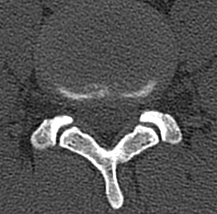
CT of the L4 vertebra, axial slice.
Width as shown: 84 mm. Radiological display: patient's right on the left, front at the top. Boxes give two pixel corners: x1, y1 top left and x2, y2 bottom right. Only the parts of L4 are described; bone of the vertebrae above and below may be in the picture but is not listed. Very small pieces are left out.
Of L4, the slice shows both laminae, both inferior articular processes and the spinous process.
The right lamina of L4 is at box x1=67 y1=130 x2=111 y2=162.
The left lamina of L4 is at box x1=111 y1=129 x2=148 y2=161.
Right inferior articular process of L4: box x1=58 y1=125 x2=80 y2=149.
Position of the left inferior articular process of L4: box x1=135 y1=124 x2=160 y2=148.
The spinous process of L4 is at box x1=91 y1=159 x2=127 y2=210.